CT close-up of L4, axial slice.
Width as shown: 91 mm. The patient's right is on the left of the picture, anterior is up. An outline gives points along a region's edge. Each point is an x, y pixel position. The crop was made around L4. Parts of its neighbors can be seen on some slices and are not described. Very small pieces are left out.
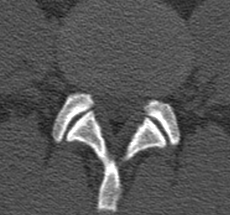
The slice cuts L4 through both laminae, both inferior articular processes and the spinous process.
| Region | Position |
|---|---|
| right lamina of L4 | outline (96, 120) (101, 126) (107, 149) (113, 158) (113, 161) (104, 164) (97, 158) (93, 150) (84, 144) |
| left lamina of L4 | outline (141, 125) (152, 148) (142, 151) (132, 159) (124, 161) (122, 159) (127, 145) |
| right inferior articular process of L4 | outline (88, 111) (95, 114) (96, 121) (84, 143) (66, 141) (65, 137) (69, 129) |
| left inferior articular process of L4 | outline (144, 118) (150, 118) (165, 135) (167, 141) (165, 149) (150, 146) (141, 127) |
| spinous process of L4 | outline (112, 161) (120, 164) (122, 197) (116, 211) (99, 212) (96, 204) (103, 176) (103, 163) |